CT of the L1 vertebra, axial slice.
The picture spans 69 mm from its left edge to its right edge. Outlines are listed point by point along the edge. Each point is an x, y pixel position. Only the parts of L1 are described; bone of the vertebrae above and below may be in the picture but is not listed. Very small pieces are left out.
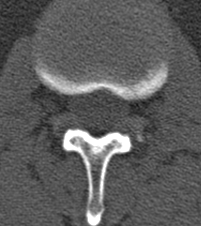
- Parts of L1 on this slice: the vertebral body, both laminae and the spinous process.
Position of the vertebral body of L1: outline 36,54 69,75 102,72 129,80 142,75 151,64 160,60 167,60 170,72 162,88 143,99 123,100 105,91 64,95 51,91 39,80 34,69.
Position of the right lamina of L1: outline 69,128 80,128 98,138 97,164 85,164 77,153 62,149 62,135.
The left lamina of L1 is at outline 109,132 129,135 133,143 132,150 115,155 109,164 97,164 98,137.
The spinous process of L1 is at outline 86,163 108,164 104,198 105,212 99,225 88,225 85,218 88,185.